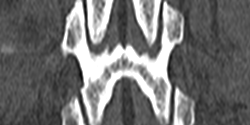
CT of the L4 vertebra, coronal slice.
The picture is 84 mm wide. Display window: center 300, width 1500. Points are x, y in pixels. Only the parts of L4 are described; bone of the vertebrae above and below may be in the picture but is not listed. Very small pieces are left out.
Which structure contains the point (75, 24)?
The right superior articular process of L4.
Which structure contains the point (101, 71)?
The right lamina and pars region of L4.
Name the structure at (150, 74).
The left lamina and pars region of L4.
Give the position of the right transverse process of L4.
(8, 49).